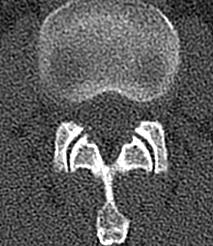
Lumbar spine CT, cropped around L1, transverse slice.
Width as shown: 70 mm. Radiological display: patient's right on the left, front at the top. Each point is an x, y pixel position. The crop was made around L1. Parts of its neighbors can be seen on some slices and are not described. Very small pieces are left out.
Position of the right lamina of L1: (93, 161).
Left lamina of L1: (126, 160).
The right inferior articular process of L1 is at (79, 149).
Left inferior articular process of L1: (145, 162).
Position of the spinous process of L1: (112, 226).
The slice cuts L1 through both laminae, both inferior articular processes and the spinous process.